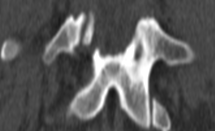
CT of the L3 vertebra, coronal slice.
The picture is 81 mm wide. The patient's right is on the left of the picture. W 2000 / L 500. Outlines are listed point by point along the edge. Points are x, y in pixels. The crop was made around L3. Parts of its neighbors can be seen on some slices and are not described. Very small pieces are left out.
Parts of L3 on this slice: both transverse processes, both superior articular processes, both laminae with the pars regions and both inferior articular processes.
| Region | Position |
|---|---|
| right transverse process of L3 | outline 9,38 20,40 24,47 19,57 8,62 1,60 0,48 5,39 |
| left transverse process of L3 | outline 172,39 188,42 196,54 195,59 190,63 177,65 172,53 |
| right superior articular process of L3 | outline 80,12 84,12 86,18 81,42 74,47 64,46 58,29 68,15 77,15 |
| left superior articular process of L3 | outline 143,15 152,15 159,21 161,28 157,38 149,42 142,42 134,34 137,22 |
| right lamina and pars region of L3 | outline 58,31 61,42 65,46 73,47 78,45 76,53 72,55 62,54 52,66 44,66 41,59 44,46; outline 95,47 104,55 111,55 111,90 103,111 96,117 82,119 80,110 71,101 89,79 |
| left lamina and pars region of L3 | outline 160,28 172,37 176,65 168,66 160,60 155,64 150,78 151,95 140,103 134,120 122,111 117,93 111,89 111,55 121,52 134,34 143,42 148,42 157,37 |
| right inferior articular process of L3 | outline 71,101 80,109 82,119 67,117 67,108 |
| left inferior articular process of L3 | outline 150,95 152,98 152,125 148,130 143,130 135,124 134,117 140,102 |